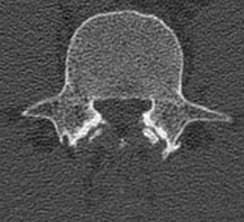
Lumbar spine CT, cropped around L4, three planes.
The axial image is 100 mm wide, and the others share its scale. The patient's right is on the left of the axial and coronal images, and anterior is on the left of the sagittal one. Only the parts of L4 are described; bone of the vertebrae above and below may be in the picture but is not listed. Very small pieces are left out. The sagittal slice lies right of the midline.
Image 1, axial, parts of L4: the vertebral body, both pedicles, both transverse processes, both superior articular processes and both laminae with the pars regions.
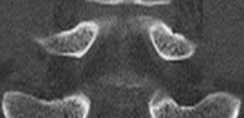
Image 2, coronal, parts of L4: the vertebral body, both pedicles and the right transverse process.
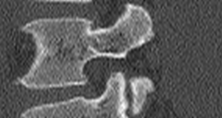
Image 3, sagittal, parts of L4: the vertebral body, the right pedicle, the right superior articular process, the right lamina and pars region and the right inferior articular process.
Summary: On image 1 the right pedicle is about 15 mm wide and the left pedicle about 14 mm. On image 1 the pedicles lie about 27 mm apart.